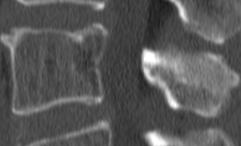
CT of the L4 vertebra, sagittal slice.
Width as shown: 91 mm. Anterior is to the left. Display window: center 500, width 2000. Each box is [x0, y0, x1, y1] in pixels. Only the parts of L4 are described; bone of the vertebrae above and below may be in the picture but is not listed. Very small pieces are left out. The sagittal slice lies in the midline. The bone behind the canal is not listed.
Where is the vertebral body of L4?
Box [0, 23, 110, 115].
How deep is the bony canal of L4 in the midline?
The bony canal measures about 13 mm from front to back in the midline.